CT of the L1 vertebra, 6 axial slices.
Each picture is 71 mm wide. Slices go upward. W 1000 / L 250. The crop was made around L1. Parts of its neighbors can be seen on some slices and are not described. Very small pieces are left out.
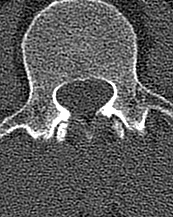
Image 1, axial, parts of L1: both inferior articular processes.
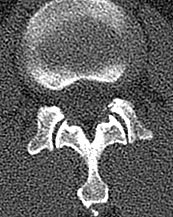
Image 2, axial, parts of L1: both laminae, both inferior articular processes and the spinous process.
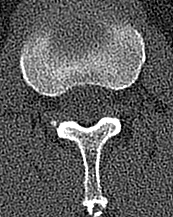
Image 3, axial, parts of L1: the vertebral body, both laminae and the spinous process.
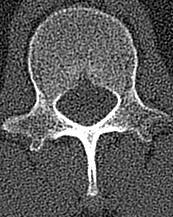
Image 4, axial, parts of L1: the vertebral body, both pedicles, both transverse processes, both laminae with the pars regions and the spinous process.
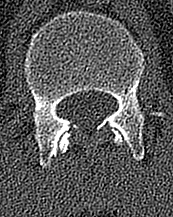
Image 5, axial, parts of L1: the vertebral body, both pedicles, both superior articular processes and both laminae with the pars regions.
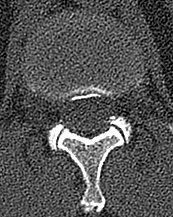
Image 6, axial, parts of L1: the vertebral body and both superior articular processes.
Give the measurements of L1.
On image 4 the right pedicle is about 9 mm wide and the left pedicle about 9 mm. On image 4 the pedicles lie about 24 mm apart. Midline anteroposterior diameter of the bony canal: about 16 mm. The vertebral body measures about 46 mm across at its waist and 32 mm from front to back.